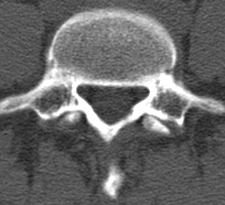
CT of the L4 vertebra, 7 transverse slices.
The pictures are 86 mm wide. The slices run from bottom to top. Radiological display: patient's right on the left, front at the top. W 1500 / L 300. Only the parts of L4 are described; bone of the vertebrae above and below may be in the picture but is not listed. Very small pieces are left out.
Image 1, axial, parts of L4: both inferior articular processes and the spinous process.
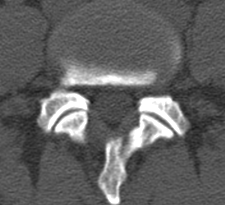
Image 2, axial, parts of L4: both laminae, both inferior articular processes and the spinous process.
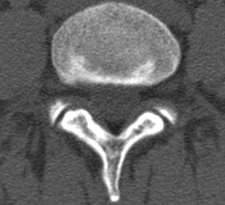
Image 3, axial, parts of L4: the vertebral body, both laminae, both inferior articular processes and the spinous process.
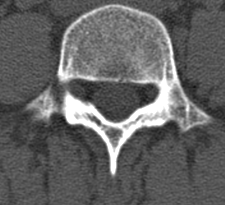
Image 4, axial, parts of L4: the vertebral body, both pedicles, both transverse processes, both laminae with the pars regions and the spinous process.
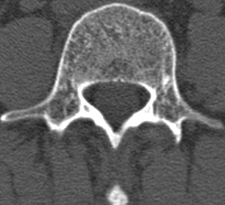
Image 5, axial, parts of L4: the vertebral body, both pedicles, both transverse processes and both laminae with the pars regions.
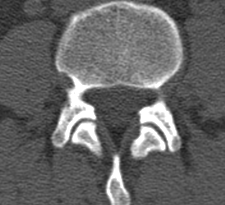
Image 6, axial, parts of L4: the vertebral body, the right pedicle and both superior articular processes.
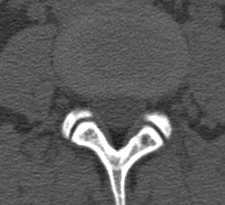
Image 7, axial, parts of L4: both superior articular processes.
Summary: Widths on image 5: right pedicle about 12 mm, left pedicle about 11 mm. The interpedicular distance on image 5 is about 24 mm. The bony canal measures about 15 mm from front to back in the midline. The vertebral body measures about 46 mm across at its waist and 31 mm from front to back.